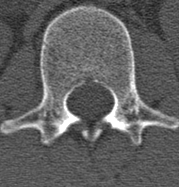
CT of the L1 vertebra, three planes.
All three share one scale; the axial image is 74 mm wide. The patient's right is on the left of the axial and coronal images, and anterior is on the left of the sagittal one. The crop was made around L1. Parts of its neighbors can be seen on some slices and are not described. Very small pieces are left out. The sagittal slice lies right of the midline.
Image 1, axial, parts of L1: the vertebral body, both pedicles, both transverse processes, both superior articular processes and both laminae with the pars regions.
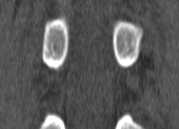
Image 2, coronal, parts of L1: both pedicles.
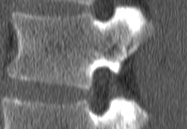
Image 3, sagittal, parts of L1: the vertebral body, the right pedicle, the right superior articular process and the right lamina and pars region.
Summary: Widths on image 1: right pedicle about 11 mm, left pedicle about 12 mm. On image 1 the pedicles lie about 18 mm apart.